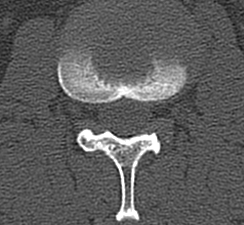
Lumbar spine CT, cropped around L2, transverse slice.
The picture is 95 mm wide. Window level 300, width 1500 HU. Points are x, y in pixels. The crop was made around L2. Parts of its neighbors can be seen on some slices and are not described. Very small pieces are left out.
The vertebral body of L2 is at (79, 78).
Right lamina of L2: (113, 146).
Left lamina of L2: (137, 146).
Spinous process of L2: (127, 167).
The slice cuts L2 through the vertebral body, both laminae and the spinous process.